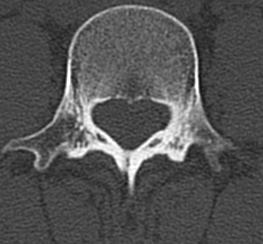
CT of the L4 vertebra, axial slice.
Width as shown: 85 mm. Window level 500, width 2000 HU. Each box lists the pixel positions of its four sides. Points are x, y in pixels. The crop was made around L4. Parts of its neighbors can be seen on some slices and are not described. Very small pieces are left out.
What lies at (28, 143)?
The right transverse process of L4.
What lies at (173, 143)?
The left lamina and pars region of L4.
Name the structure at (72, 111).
The right pedicle of L4.
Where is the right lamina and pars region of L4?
Box left=31, top=126, right=130, bottom=172.
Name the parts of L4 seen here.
The vertebral body, both pedicles, both transverse processes, both laminae with the pars regions and the spinous process.
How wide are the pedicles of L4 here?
Widths on this slice: right pedicle about 11 mm, left pedicle about 11 mm.